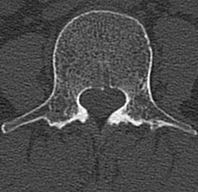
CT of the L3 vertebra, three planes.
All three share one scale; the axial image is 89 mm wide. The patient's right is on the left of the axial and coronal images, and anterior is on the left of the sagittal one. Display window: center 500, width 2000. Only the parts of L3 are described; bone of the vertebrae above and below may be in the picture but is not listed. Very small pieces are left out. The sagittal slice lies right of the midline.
Image 1, axial, parts of L3: the vertebral body, both pedicles, both transverse processes and both laminae with the pars regions.
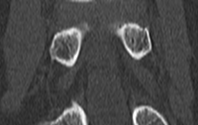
Image 2, coronal, parts of L3: the vertebral body and both pedicles.
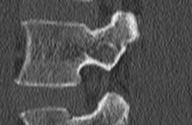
Image 3, sagittal, parts of L3: the vertebral body, the right pedicle, the right superior articular process and the right lamina and pars region.
On image 1 the right pedicle is about 13 mm wide and the left pedicle about 13 mm. The interpedicular distance on image 1 is about 20 mm.